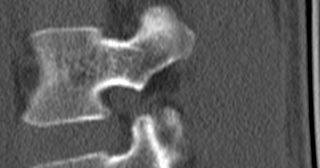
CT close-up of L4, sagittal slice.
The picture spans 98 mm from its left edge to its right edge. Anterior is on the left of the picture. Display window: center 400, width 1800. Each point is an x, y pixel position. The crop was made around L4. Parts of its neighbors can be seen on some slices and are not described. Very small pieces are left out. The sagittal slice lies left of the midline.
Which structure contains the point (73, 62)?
The vertebral body of L4.
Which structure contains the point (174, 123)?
The left inferior articular process of L4.
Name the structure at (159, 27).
The left superior articular process of L4.
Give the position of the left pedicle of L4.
(123, 64).